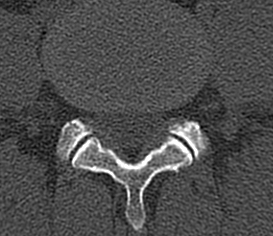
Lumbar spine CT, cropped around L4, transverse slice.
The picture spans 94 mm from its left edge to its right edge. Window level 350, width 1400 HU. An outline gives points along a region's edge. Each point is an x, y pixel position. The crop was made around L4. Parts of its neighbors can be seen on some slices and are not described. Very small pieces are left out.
Parts of L4 on this slice: both laminae, both inferior articular processes and the spinous process.
The right lamina of L4 is at outline 102,148 113,150 125,162 134,163 135,180 114,180 106,174 87,173.
The left lamina of L4 is at outline 164,141 168,153 178,164 185,167 160,173 151,180 135,180 134,163.
The right inferior articular process of L4 is at outline 90,137 102,142 103,151 86,173 83,171 77,172 72,165 72,157 83,142.
The left inferior articular process of L4 is at outline 175,136 193,155 191,166 185,167 177,164 166,151 165,140.
Spinous process of L4: outline 115,180 150,180 143,194 147,216 144,219 144,228 136,230 127,222 125,212 128,190 123,184.